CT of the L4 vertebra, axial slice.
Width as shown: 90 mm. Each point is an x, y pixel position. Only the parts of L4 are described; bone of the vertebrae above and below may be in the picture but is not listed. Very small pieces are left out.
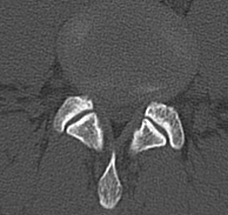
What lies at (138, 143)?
The left lamina of L4.
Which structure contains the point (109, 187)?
The spinous process of L4.
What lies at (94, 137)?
The right lamina of L4.
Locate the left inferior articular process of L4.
(154, 137).